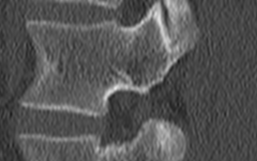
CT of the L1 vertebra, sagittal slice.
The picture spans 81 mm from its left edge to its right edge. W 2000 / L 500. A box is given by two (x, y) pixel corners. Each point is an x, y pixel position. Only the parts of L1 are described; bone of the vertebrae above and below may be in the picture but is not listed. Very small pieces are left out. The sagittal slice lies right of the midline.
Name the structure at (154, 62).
The right lamina and pars region of L1.
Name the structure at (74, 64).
The vertebral body of L1.
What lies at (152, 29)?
The right superior articular process of L1.
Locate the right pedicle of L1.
Box (113, 27)-(138, 91).
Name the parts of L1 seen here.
The vertebral body, the right pedicle, the right superior articular process and the right lamina and pars region.